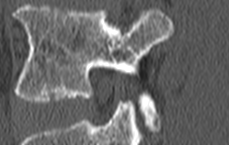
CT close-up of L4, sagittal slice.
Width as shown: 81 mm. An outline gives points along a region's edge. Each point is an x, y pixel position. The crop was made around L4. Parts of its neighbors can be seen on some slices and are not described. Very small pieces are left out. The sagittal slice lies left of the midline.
- Parts of L4 on this slice: the vertebral body, the left pedicle, the left superior articular process, the left lamina and pars region and the left inferior articular process.
Vertebral body of L4: outline 17,4 110,8 112,30 91,74 93,98 28,105 12,92 24,54 22,26 11,17.
Position of the left pedicle of L4: outline 111,25 121,27 119,32 119,70 95,70 103,52 104,42 107,40.
The left superior articular process of L4 is at outline 146,6 162,9 174,20 174,33 170,43 153,47 151,50 132,38 130,25.
The left lamina and pars region of L4 appears in 2 pieces: outline 129,25 132,27 132,37 150,49 147,58 141,63 142,76 115,73 119,69 119,31; outline 142,88 147,88 148,92 153,96 153,98 156,101 157,109 150,104 145,104 144,102 143,104 140,102 139,104 136,104 135,99 141,92.
The left inferior articular process of L4 is at outline 139,102 151,104 161,112 162,129 160,132 151,133 145,129 144,120 137,104.